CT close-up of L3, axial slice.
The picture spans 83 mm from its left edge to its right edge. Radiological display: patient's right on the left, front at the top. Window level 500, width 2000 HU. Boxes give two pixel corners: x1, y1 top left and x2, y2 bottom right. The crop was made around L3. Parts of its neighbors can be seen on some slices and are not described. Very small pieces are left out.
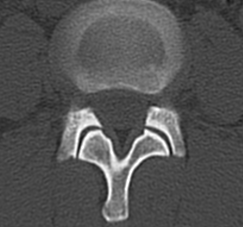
- The slice cuts L3 through both laminae, both inferior articular processes and the spinous process.
Position of the right lamina of L3: box x1=89 y1=134 x2=118 y2=169.
Position of the left lamina of L3: box x1=118 y1=135 x2=152 y2=168.
Right inferior articular process of L3: box x1=78 y1=130 x2=104 y2=162.
Left inferior articular process of L3: box x1=141 y1=128 x2=170 y2=157.
The spinous process of L3 is at box x1=102 y1=167 x2=136 y2=223.